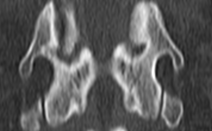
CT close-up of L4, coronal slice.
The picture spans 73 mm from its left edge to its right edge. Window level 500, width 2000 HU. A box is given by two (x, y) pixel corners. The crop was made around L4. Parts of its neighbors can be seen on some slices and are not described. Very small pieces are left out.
The right superior articular process of L4 is at box (30, 0)-(60, 55).
Position of the left superior articular process of L4: box (130, 0)-(168, 46).
The right lamina and pars region of L4 is at box (19, 46)-(98, 118).
Left lamina and pars region of L4: box (108, 34)-(185, 115).
The right inferior articular process of L4 is at box (44, 91)-(69, 127).
Left inferior articular process of L4: box (139, 86)-(163, 119).
Of L4, the slice shows both superior articular processes, both laminae with the pars regions and both inferior articular processes.